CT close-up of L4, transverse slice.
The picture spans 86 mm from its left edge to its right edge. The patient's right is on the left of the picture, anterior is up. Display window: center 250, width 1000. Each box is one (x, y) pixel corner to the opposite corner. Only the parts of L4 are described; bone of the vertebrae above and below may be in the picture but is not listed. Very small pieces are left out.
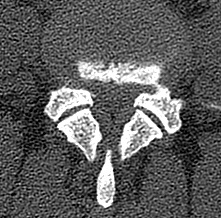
Parts of L4 on this slice: both laminae, both inferior articular processes and the spinous process.
The right lamina of L4 is at box (72, 113) to (103, 161).
The left lamina of L4 is at box (118, 117) to (148, 160).
Right inferior articular process of L4: box (58, 108) to (91, 142).
The left inferior articular process of L4 is at box (133, 109) to (163, 144).
Spinous process of L4: box (97, 158) to (116, 207).